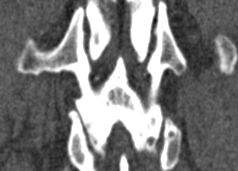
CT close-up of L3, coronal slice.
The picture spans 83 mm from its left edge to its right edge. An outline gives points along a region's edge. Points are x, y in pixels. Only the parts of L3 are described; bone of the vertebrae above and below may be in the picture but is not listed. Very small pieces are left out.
Parts of L3 on this slice: both transverse processes, both superior articular processes, both laminae with the pars regions and both inferior articular processes.
The right transverse process of L3 is at outline 28,38 50,51 46,70 40,75 17,71 14,66 17,51.
The left transverse process of L3 is at outline 217,36 230,39 236,46 237,60 234,72 226,73 219,68 219,56 215,49.
The right superior articular process of L3 is at outline 77,6 85,12 85,48 90,60 84,66 69,64 64,49 64,36.
Position of the left superior articular process of L3: outline 160,0 167,4 171,29 175,38 177,60 171,69 156,69 147,66 154,47 157,5.
Position of the right lamina and pars region of L3: outline 64,37 67,60 76,66 91,64 91,81 95,87 107,78 120,59 122,124 114,126 104,149 93,117 82,110 74,110 74,101 80,93 74,76 70,72 45,72 50,50.
Left lamina and pars region of L3: outline 147,66 166,69 158,96 162,109 147,118 142,132 141,146 137,150 133,148 129,133 122,125 122,70 127,70 131,86 143,97 148,89 150,80 146,72.
Right inferior articular process of L3: outline 73,110 83,110 93,116 104,148 103,156 94,153 90,159 77,153 72,160 68,153 71,125 68,115.
Position of the left inferior articular process of L3: outline 160,109 168,122 158,142 157,151 154,154 142,152 139,149 144,122 151,113.